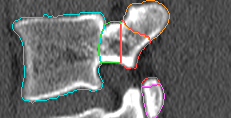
Lumbar spine CT, cropped around L4, sagittal slice, with colored outlines.
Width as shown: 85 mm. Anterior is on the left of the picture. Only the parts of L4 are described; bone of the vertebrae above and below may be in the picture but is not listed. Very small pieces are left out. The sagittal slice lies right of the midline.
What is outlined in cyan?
The vertebral body of L4.
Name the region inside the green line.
The right pedicle of L4.
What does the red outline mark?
The right lamina and pars region of L4.
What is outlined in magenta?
The right inferior articular process of L4.
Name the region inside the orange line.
The right superior articular process of L4.